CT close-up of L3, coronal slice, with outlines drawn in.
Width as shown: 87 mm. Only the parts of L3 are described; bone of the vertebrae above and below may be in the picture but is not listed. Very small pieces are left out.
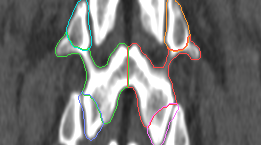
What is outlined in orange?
The left superior articular process of L3.
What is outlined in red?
The left lamina and pars region of L3.
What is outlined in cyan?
The right superior articular process of L3.
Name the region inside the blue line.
The right inferior articular process of L3.
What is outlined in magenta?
The left inferior articular process of L3.
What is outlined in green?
The right lamina and pars region of L3.